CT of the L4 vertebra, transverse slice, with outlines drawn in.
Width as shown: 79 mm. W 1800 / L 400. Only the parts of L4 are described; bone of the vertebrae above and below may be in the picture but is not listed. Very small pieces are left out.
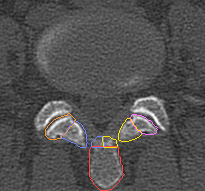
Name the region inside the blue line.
The right lamina of L4.
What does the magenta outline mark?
The left inferior articular process of L4.
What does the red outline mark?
The spinous process of L4.
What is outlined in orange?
The right inferior articular process of L4.
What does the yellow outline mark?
The left lamina of L4.